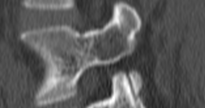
CT of the L5 vertebra, sagittal slice.
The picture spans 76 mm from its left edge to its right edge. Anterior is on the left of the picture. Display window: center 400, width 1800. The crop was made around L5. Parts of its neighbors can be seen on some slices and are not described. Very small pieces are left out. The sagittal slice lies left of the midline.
The slice cuts L5 through the vertebral body, the left pedicle, the left superior articular process, the left lamina and pars region and the left inferior articular process.